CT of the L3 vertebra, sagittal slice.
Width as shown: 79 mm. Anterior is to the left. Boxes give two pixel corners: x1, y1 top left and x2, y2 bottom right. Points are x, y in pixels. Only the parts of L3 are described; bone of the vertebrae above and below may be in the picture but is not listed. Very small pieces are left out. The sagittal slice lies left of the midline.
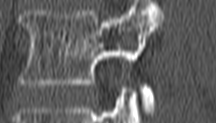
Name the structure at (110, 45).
The left pedicle of L3.
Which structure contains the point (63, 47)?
The vertebral body of L3.
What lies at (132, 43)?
The left lamina and pars region of L3.
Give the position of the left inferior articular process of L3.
Box x1=139 y1=88 x2=155 y2=116.